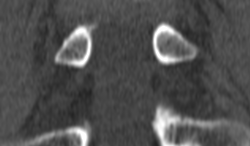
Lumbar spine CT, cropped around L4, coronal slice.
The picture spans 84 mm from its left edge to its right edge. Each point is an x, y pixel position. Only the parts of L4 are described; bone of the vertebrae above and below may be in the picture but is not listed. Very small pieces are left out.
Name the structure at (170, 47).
The left pedicle of L4.
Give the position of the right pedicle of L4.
(75, 51).
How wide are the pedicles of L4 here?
Widths on this slice: right pedicle about 11 mm, left pedicle about 13 mm.